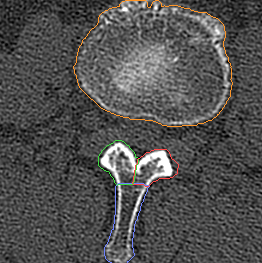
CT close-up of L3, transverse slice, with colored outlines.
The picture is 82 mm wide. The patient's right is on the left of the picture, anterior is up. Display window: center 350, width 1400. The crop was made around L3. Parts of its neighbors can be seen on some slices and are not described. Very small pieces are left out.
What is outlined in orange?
The vertebral body of L3.
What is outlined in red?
The left lamina of L3.
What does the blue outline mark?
The spinous process of L3.
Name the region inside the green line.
The right lamina of L3.